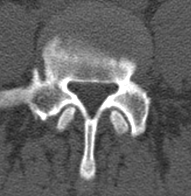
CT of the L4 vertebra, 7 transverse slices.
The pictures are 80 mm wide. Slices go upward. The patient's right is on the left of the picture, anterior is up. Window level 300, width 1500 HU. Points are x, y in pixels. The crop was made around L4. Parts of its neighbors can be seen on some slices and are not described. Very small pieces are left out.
Image 1, axial, parts of L4: right inferior articular process of L4 at (67, 116); left inferior articular process of L4 at (118, 121).
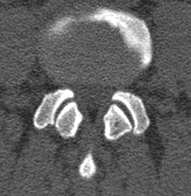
Image 2, axial, parts of L4: vertebral body of L4 at (134, 31); right lamina of L4 at (71, 131); left lamina of L4 at (111, 133); right inferior articular process of L4 at (65, 115); left inferior articular process of L4 at (124, 126); spinous process of L4 at (87, 169).
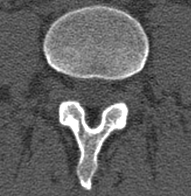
Image 3, axial, parts of L4: vertebral body of L4 at (93, 42); right lamina of L4 at (71, 114); left lamina of L4 at (114, 118); spinous process of L4 at (87, 165).
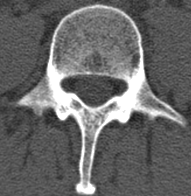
Image 4, axial, parts of L4: vertebral body of L4 at (100, 40); right pedicle of L4 at (51, 82); left pedicle of L4 at (138, 86); right transverse process of L4 at (25, 101); left transverse process of L4 at (163, 109); right lamina and pars region of L4 at (69, 104); left lamina and pars region of L4 at (118, 108); spinous process of L4 at (85, 186).
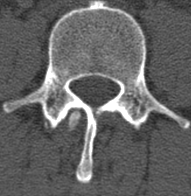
Image 5, axial, parts of L4: vertebral body of L4 at (99, 40); right pedicle of L4 at (53, 82); left pedicle of L4 at (133, 88); right transverse process of L4 at (33, 98); left transverse process of L4 at (156, 106); right superior articular process of L4 at (51, 125); right lamina and pars region of L4 at (53, 106); left lamina and pars region of L4 at (137, 110); spinous process of L4 at (84, 172).
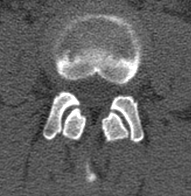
Image 6, axial, parts of L4: vertebral body of L4 at (99, 58); right superior articular process of L4 at (52, 127); left superior articular process of L4 at (125, 104).
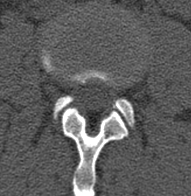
Image 7, axial, parts of L4: right superior articular process of L4 at (61, 103); left superior articular process of L4 at (123, 105).
Summary: On image 5 the right pedicle is about 12 mm wide and the left pedicle about 11 mm. The interpedicular distance on image 5 is about 20 mm. The bony canal measures about 13 mm from front to back in the midline. The vertebral body measures about 41 mm across at its waist and 30 mm from front to back.